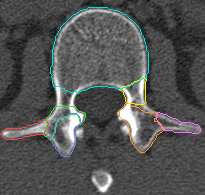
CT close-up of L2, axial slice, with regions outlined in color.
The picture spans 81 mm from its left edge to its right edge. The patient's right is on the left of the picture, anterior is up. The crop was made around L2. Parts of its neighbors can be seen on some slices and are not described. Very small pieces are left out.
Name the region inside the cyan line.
The vertebral body of L2.
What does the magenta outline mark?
The left transverse process of L2.
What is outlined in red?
The right transverse process of L2.
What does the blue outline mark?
The right superior articular process of L2.
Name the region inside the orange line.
The left superior articular process of L2.
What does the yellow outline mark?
The left pedicle of L2.
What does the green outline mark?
The right lamina and pars region of L2.